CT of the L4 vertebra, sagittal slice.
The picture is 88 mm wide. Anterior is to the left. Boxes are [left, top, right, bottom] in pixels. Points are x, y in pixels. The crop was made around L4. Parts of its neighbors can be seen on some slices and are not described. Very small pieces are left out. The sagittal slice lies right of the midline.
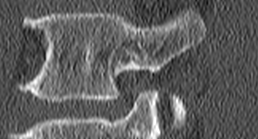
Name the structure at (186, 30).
The right superior articular process of L4.
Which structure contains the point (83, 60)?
The vertebral body of L4.
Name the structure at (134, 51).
The right pedicle of L4.
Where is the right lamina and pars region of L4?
Box [146, 26, 180, 73].